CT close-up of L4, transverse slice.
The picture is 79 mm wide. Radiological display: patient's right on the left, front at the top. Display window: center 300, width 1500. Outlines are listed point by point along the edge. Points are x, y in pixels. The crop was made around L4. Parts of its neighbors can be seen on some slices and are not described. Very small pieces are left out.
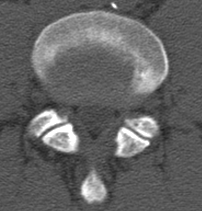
Parts of L4 on this slice: the vertebral body, both laminae, both inferior articular processes and the spinous process.
{"vertebral body of L4": "outline 83,11 122,14 147,26 160,38 168,55 169,73 157,90 127,102 98,101 124,90 134,72 130,54 107,44 91,43 63,52 50,70 51,90 36,77 31,53 39,34 49,24", "right lamina of L4": "outline 73,132 79,137 79,147 76,151 58,151 51,148 65,140", "left lamina of L4": "outline 118,144 142,152 137,157 117,157 113,151", "right inferior articular process of L4": "outline 65,123 73,123 72,135 55,147 46,147 42,141 43,136 48,130", "left inferior articular process of L4": "outline 119,125 129,127 140,136 150,140 150,147 142,152 118,145 114,135", "spinous process of L4": "outline 91,168 98,171 109,191 109,196 102,204 89,205 80,194 80,185"}